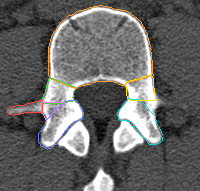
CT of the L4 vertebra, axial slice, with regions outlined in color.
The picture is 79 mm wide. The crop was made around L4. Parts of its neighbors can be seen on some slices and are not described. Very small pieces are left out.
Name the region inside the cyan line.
The left superior articular process of L4.
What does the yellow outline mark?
The left pedicle of L4.
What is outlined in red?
The right transverse process of L4.
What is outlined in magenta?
The right lamina and pars region of L4.
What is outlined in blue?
The right superior articular process of L4.
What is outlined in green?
The right pedicle of L4.
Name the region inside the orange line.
The vertebral body of L4.